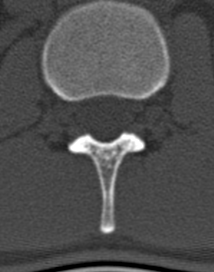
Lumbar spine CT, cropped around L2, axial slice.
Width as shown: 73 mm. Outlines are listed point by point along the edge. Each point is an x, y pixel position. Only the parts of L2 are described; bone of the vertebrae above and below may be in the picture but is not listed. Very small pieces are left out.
Findings: Parts of L2 on this slice: the vertebral body, both laminae and the spinous process.
The vertebral body of L2 is at outline 96,0 144,6 166,30 172,72 152,99 65,103 42,81 40,48 49,28 65,10.
Position of the right lamina of L2: outline 83,133 91,133 100,141 106,142 108,166 94,164 89,157 74,155 67,150 68,143.
Left lamina of L2: outline 123,131 139,135 146,143 145,150 129,154 120,166 108,166 106,142.
Spinous process of L2: outline 94,164 120,166 116,184 116,230 111,234 99,231 102,197.